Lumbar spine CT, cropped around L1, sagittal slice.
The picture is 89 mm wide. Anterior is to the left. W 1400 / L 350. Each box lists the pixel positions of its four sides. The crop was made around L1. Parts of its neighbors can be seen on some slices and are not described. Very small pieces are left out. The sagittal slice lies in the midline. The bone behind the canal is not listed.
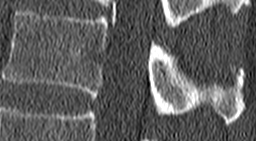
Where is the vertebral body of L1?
Box left=1, top=2, right=117, bottom=98.
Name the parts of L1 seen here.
The vertebral body.